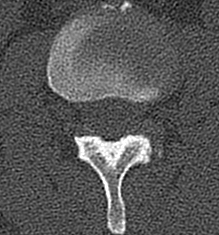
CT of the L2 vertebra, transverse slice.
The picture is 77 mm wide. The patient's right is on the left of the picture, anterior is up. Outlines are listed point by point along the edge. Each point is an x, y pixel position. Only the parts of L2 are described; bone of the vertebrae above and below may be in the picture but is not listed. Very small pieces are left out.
Findings: Of L2, the slice shows the vertebral body, both laminae and the spinous process.
Position of the vertebral body of L2: outline 125,0 131,4 128,16 102,29 89,43 98,53 111,54 115,61 126,60 145,78 164,71 161,97 146,104 120,99 74,103 55,94 47,84 46,66 57,31 104,4 118,8.
Position of the right lamina of L2: outline 91,134 111,141 113,169 94,170 77,157 74,135.
The left lamina of L2 is at outline 140,133 151,140 151,161 130,169 113,169 111,141.
The spinous process of L2 is at outline 95,169 129,169 122,191 128,221 124,234 113,234 107,228 107,200.